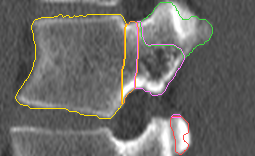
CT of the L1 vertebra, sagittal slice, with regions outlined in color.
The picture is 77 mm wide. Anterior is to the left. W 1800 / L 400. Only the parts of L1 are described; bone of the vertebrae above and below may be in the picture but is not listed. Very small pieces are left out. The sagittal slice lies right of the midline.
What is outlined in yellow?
The vertebral body of L1.
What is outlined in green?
The right superior articular process of L1.
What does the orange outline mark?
The right pedicle of L1.
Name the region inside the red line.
The right inferior articular process of L1.
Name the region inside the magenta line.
The right lamina and pars region of L1.